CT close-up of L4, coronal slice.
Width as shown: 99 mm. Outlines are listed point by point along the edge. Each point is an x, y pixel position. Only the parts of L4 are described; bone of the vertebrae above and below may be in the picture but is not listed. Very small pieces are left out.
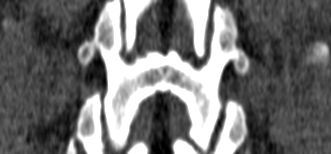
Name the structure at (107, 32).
The right superior articular process of L4.
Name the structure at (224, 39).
The left superior articular process of L4.
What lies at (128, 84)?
The right lamina and pars region of L4.
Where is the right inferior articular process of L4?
Outline 104,95 125,114 124,120 131,128 130,139 122,150 110,147 102,109.
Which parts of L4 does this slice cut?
The left transverse process, both superior articular processes, both laminae with the pars regions and both inferior articular processes.